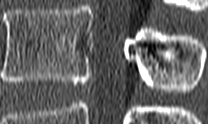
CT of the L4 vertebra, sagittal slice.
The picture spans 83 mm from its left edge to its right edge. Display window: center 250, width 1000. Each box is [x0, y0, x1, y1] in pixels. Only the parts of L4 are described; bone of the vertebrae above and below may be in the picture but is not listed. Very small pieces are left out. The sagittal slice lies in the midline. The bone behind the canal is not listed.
Parts of L4 on this slice: the vertebral body. The body is about 31 mm high at the front, 29 mm centrally and 34 mm at the back. The bony canal measures about 14 mm from front to back in the midline.
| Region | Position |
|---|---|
| vertebral body of L4 | box [0, 2, 94, 85] |